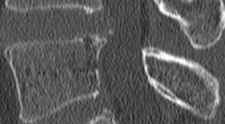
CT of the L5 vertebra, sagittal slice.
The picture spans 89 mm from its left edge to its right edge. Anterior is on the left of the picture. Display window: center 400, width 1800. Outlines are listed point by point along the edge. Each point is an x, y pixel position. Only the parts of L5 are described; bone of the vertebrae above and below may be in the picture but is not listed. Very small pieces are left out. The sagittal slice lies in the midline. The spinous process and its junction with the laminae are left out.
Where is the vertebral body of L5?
Outline 74,36 109,40 99,58 99,96 70,103 36,123 16,123 21,102 1,55 7,44.
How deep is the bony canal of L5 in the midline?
The bony canal measures about 18 mm from front to back in the midline.